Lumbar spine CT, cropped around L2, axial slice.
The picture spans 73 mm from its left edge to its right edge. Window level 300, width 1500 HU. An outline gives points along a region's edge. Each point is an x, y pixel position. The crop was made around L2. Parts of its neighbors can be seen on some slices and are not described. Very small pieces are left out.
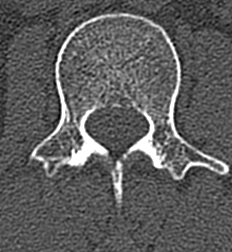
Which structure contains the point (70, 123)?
The right pedicle of L2.
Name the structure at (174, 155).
The left lamina and pars region of L2.
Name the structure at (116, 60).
The vertebral body of L2.
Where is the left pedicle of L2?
Outline 172,112 180,138 146,136 149,128 147,116.
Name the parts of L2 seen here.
The vertebral body, both pedicles, both transverse processes, both laminae with the pars regions and the spinous process.
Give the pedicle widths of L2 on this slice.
Widths on this slice: right pedicle about 9 mm, left pedicle about 8 mm.